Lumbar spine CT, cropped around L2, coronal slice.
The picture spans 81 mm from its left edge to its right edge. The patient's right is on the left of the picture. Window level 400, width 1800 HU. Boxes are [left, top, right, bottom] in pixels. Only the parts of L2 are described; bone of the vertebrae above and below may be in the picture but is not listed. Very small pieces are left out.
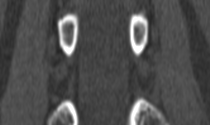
Findings: Parts of L2 on this slice: both pedicles. Widths on this slice: right pedicle about 8 mm, left pedicle about 8 mm. The interpedicular distance on this slice is about 20 mm.
Position of the right pedicle of L2: box [57, 14, 79, 56].
The left pedicle of L2 is at box [128, 13, 149, 56].